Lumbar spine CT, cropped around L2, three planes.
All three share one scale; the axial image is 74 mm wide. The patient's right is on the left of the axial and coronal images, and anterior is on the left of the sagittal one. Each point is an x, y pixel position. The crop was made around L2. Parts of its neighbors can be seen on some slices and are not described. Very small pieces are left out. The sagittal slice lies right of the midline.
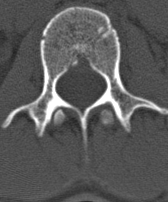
Image 1, axial, parts of L2: vertebral body of L2 at (77, 35); right pedicle of L2 at (49, 81); left pedicle of L2 at (113, 79); right transverse process of L2 at (28, 108); left transverse process of L2 at (140, 102); right superior articular process of L2 at (41, 118); left superior articular process of L2 at (123, 116); right lamina and pars region of L2 at (48, 102); left lamina and pars region of L2 at (119, 100); spinous process of L2 at (83, 121).
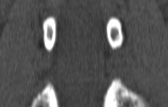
Image 2, coronal, parts of L2: right pedicle of L2 at (49, 26); left pedicle of L2 at (114, 31).
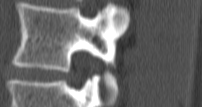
Image 3, sagittal, parts of L2: vertebral body of L2 at (47, 35); right pedicle of L2 at (84, 41); right superior articular process of L2 at (112, 19); right lamina and pars region of L2 at (105, 46); right inferior articular process of L2 at (110, 81).
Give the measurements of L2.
Widths on image 1: right pedicle about 6 mm, left pedicle about 7 mm. On image 1 the pedicles lie about 22 mm apart. The bony canal measures about 18 mm from front to back in the midline.